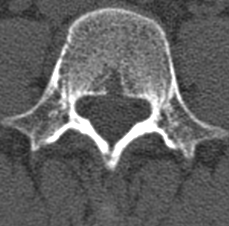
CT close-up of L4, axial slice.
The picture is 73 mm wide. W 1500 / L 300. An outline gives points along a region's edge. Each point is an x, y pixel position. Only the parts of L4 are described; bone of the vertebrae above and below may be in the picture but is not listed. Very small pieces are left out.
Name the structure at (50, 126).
The right lamina and pars region of L4.
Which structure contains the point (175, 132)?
The left lamina and pars region of L4.
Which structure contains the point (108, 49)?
The vertebral body of L4.
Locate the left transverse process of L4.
Outline 191,113 202,122 221,127 228,135 221,140 208,140 195,145 189,135.
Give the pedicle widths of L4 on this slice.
On this slice the right pedicle is about 11 mm wide and the left pedicle about 11 mm.